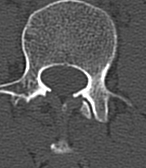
CT close-up of L1, 5 transverse slices.
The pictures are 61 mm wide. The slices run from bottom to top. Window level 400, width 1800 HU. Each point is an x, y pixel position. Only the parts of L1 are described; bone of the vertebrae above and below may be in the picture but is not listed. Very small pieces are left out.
Image 1, axial, parts of L1: left inferior articular process of L1 at (85, 108); spinous process of L1 at (60, 148).
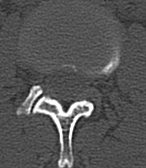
Image 2, axial, parts of L1: vertebral body of L1 at (113, 61); right lamina of L1 at (53, 108); left lamina of L1 at (82, 108); right inferior articular process of L1 at (38, 105); spinous process of L1 at (66, 158).
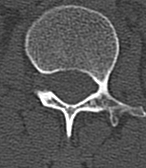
Image 3, axial, parts of L1: vertebral body of L1 at (70, 37); left pedicle of L1 at (102, 85); left transverse process of L1 at (132, 110); right lamina of L1 at (48, 99); left lamina and pars region of L1 at (96, 103); spinous process of L1 at (69, 124).
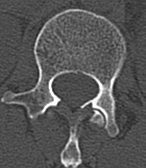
Image 4, axial, parts of L1: vertebral body of L1 at (75, 40); right pedicle of L1 at (44, 82); left pedicle of L1 at (105, 90); right transverse process of L1 at (10, 98); right superior articular process of L1 at (42, 107); left superior articular process of L1 at (103, 108); right lamina and pars region of L1 at (32, 98); left lamina and pars region of L1 at (94, 101).
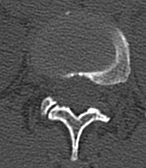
Image 5, axial, parts of L1: right superior articular process of L1 at (47, 102).
Width of the right pedicle on image 4: about 7 mm. The body is about 38 mm wide and 26 mm deep at mid-height.